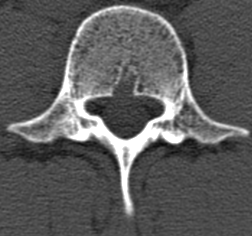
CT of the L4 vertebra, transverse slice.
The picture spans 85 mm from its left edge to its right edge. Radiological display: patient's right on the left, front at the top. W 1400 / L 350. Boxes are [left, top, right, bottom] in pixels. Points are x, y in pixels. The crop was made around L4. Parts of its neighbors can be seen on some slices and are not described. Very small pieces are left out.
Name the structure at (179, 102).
The left pedicle of L4.
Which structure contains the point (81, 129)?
The right lamina and pars region of L4.
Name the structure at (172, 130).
The left lamina and pars region of L4.
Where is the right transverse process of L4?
Box [7, 111, 48, 142].
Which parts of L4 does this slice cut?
The vertebral body, both pedicles, both transverse processes, both laminae with the pars regions and the spinous process.
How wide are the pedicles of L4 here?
Widths on this slice: right pedicle about 10 mm, left pedicle about 11 mm.